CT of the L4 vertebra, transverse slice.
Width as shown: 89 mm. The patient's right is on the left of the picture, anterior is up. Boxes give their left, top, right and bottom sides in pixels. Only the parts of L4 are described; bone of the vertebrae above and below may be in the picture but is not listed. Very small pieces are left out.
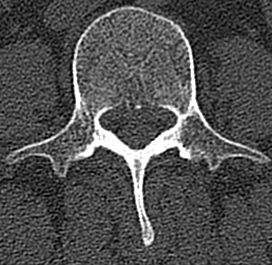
Of L4, the slice shows the vertebral body, both pedicles, both transverse processes, both laminae with the pars regions and the spinous process. Widths on this slice: right pedicle about 10 mm, left pedicle about 9 mm.
Vertebral body of L4: box left=72, top=5, right=198, bottom=113.
The right pedicle of L4 is at box left=57, top=104, right=104, bottom=137.
Left pedicle of L4: box left=170, top=103, right=214, bottom=133.
The right transverse process of L4 is at box left=3, top=134, right=59, bottom=166.
Position of the left transverse process of L4: box left=211, top=130, right=270, bottom=164.
Position of the right lamina and pars region of L4: box left=50, top=129, right=139, bottom=177.
Position of the left lamina and pars region of L4: box left=138, top=129, right=221, bottom=171.
Position of the spinous process of L4: box left=130, top=169, right=155, bottom=249.